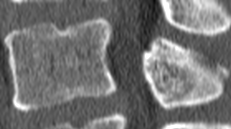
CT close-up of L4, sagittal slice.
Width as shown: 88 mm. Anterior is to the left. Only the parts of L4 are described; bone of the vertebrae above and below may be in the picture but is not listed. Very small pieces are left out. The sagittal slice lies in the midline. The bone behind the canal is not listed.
Findings: The slice cuts L4 through the vertebral body. The body is about 32 mm high at the front, 28 mm centrally and 31 mm at the back.